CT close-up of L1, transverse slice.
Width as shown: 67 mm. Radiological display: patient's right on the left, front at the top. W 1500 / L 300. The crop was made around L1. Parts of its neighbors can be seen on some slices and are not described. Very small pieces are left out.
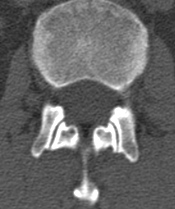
Of L1, the slice shows both laminae, both inferior articular processes and the spinous process.